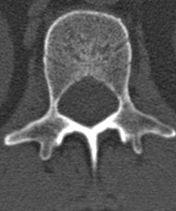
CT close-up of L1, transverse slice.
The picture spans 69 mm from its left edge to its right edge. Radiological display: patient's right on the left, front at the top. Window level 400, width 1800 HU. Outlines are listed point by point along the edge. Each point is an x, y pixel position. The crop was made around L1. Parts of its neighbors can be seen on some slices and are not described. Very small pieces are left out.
Vertebral body of L1: outline 76,9 107,12 126,24 133,47 129,88 112,91 88,77 66,91 48,89 42,65 45,34 57,17.
Right pedicle of L1: outline 48,89 65,90 58,104 58,109 62,115 45,114 49,104.
Left pedicle of L1: outline 123,88 129,88 131,99 136,110 116,111 119,102 113,90.
The right transverse process of L1 is at outline 28,125 30,130 29,142 15,146 4,145 3,138 6,134 17,131.
The left transverse process of L1 is at outline 146,115 152,115 175,128 175,137 164,139 152,134.
The right superior articular process of L1 is at outline 49,146 57,146 54,149 50,159 42,160 40,157 42,152.
Position of the left superior articular process of L1: outline 132,141 137,142 140,145 142,149 142,153 140,155 135,154 132,151 130,143.
Position of the right lamina and pars region of L1: outline 44,114 66,115 90,126 92,144 87,143 81,134 73,133 68,135 61,145 48,147 40,156 39,145 30,141 28,124.
Left lamina and pars region of L1: outline 137,109 146,114 146,119 151,126 152,133 145,135 141,139 140,145 133,141 121,142 118,133 111,129 99,136 97,145 92,144 90,126 114,111.
Position of the spinous process of L1: outline 88,143 94,145 98,144 98,162 95,169 92,167.
The slice cuts L1 through the vertebral body, both pedicles, both transverse processes, both superior articular processes, both laminae with the pars regions and the spinous process. Widths on this slice: right pedicle about 4 mm, left pedicle about 5 mm.